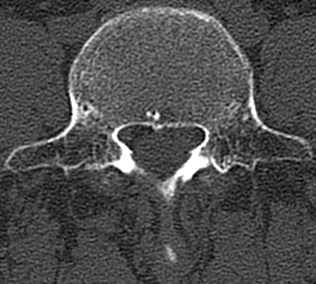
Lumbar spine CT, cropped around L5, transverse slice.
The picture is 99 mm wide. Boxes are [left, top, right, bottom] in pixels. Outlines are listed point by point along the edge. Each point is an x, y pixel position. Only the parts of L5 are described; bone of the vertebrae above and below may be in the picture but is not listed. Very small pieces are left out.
- Parts of L5 on this slice: the vertebral body, both pedicles, both transverse processes, both superior articular processes, both laminae with the pars regions and the spinous process.
The vertebral body of L5 is at box [67, 5, 256, 132].
Right pedicle of L5: box [66, 102, 119, 136].
Position of the left pedicle of L5: box [206, 103, 261, 137].
Right transverse process of L5: box [4, 134, 66, 173].
Left transverse process of L5: box [252, 121, 314, 162].
Right superior articular process of L5: box [77, 139, 120, 172].
Left superior articular process of L5: box [201, 141, 227, 176].
The right lamina and pars region of L5 appears in 2 pieces: box [57, 136, 119, 172]; outline 120,140 132,149 133,157 139,164 166,181 166,193 159,193 138,175 127,175 120,171.
The left lamina and pars region of L5 appears in 2 pieces: outline 200,144 201,170 184,185 180,179 175,193 167,193 165,179 191,156 188,150; box [204, 135, 274, 173].
Spinous process of L5: box [159, 192, 175, 205].